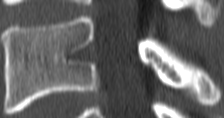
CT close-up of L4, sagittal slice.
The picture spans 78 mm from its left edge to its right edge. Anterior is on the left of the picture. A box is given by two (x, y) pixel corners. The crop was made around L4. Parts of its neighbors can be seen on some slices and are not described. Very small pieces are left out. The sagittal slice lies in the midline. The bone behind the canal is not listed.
The vertebral body of L4 is at box (0, 16)-(99, 114).
Findings: Parts of L4 on this slice: the vertebral body.